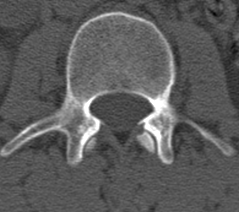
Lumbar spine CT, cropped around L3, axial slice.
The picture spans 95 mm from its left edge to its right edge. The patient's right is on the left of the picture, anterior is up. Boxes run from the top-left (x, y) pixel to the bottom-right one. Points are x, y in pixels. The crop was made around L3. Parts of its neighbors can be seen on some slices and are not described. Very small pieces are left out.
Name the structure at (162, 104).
The left pedicle of L3.
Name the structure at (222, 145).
The left transverse process of L3.
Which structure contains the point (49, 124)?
The right transverse process of L3.
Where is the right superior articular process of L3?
Box (66, 115) to (99, 166).
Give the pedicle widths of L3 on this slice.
Widths on this slice: right pedicle about 11 mm, left pedicle about 9 mm.